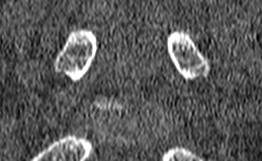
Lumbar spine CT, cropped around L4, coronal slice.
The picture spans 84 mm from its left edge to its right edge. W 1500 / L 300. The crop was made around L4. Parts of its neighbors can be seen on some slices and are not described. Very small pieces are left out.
The slice cuts L4 through the vertebral body and both pedicles. Widths on this slice: right pedicle about 12 mm, left pedicle about 11 mm. The interpedicular distance on this slice is about 23 mm.